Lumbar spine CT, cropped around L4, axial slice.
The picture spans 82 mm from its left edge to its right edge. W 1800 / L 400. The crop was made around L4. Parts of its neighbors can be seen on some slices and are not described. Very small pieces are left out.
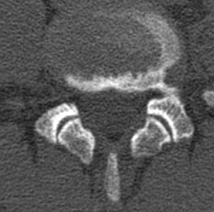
The slice cuts L4 through both laminae, both inferior articular processes and the spinous process.